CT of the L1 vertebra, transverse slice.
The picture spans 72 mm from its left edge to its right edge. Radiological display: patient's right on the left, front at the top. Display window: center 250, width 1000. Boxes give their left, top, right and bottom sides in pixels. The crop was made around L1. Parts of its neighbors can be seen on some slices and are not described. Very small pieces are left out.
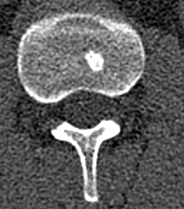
The vertebral body of L1 is at box left=15, top=10, right=146, bottom=104.
Position of the right lamina of L1: box left=51, top=121, right=88, bottom=148.
Left lamina of L1: box left=86, top=119, right=121, bottom=148.
The spinous process of L1 is at box left=75, top=148, right=99, bottom=203.
- The slice cuts L1 through the vertebral body, both laminae and the spinous process.